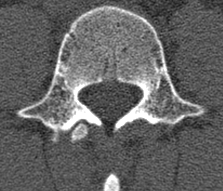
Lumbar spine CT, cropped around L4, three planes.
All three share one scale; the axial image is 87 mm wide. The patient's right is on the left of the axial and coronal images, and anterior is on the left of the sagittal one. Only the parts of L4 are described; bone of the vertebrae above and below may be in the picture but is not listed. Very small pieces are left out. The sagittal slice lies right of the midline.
Image 1, axial, parts of L4: the vertebral body, both pedicles, both transverse processes, the right superior articular process and both laminae with the pars regions.
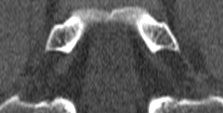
Image 2, coronal, parts of L4: the vertebral body and both pedicles.
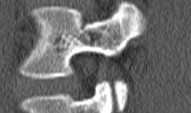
Image 3, sagittal, parts of L4: the vertebral body, the right pedicle, the right superior articular process, the right lamina and pars region and the right inferior articular process.
- On image 1 the right pedicle is about 12 mm wide and the left pedicle about 12 mm.
- On image 1 the pedicles lie about 25 mm apart.